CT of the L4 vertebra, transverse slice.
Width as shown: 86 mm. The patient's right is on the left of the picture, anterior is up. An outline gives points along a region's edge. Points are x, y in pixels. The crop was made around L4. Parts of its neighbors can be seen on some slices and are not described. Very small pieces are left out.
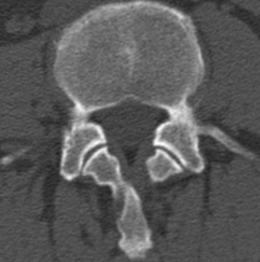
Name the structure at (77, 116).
The right pedicle of L4.
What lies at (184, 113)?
The left pedicle of L4.
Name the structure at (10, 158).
The right transverse process of L4.
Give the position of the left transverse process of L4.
Outline 200,124 218,127 255,157 251,160 231,152 209,135 205,135 199,128.
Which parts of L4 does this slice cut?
The vertebral body, both pedicles, both transverse processes, both superior articular processes and the left lamina and pars region.